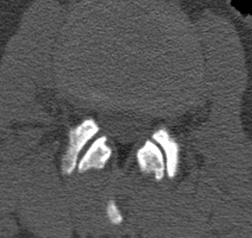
CT close-up of L2, axial slice.
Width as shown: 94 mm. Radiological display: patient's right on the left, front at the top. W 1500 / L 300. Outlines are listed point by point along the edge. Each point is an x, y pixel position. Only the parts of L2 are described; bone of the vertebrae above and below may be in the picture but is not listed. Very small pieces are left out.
The right lamina of L2 is at outline (106, 144) (112, 149) (112, 156) (103, 169) (96, 170) (94, 168) (101, 160).
Position of the left lamina of L2: outline (145, 143) (150, 162) (154, 170) (162, 176) (161, 181) (154, 180) (150, 175) (143, 174) (138, 167) (136, 151).
Right inferior articular process of L2: outline (100, 136) (107, 138) (101, 161) (94, 168) (80, 173) (77, 169) (80, 158) (93, 140).
Left inferior articular process of L2: outline (148, 139) (152, 139) (163, 152) (167, 167) (163, 178) (154, 171) (145, 150) (145, 142).
Position of the spinous process of L2: outline (110, 201) (117, 204) (123, 215) (121, 224) (112, 224) (106, 216) (106, 207).
The slice cuts L2 through both laminae, both inferior articular processes and the spinous process.